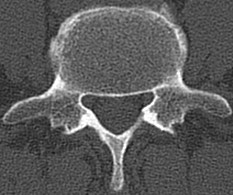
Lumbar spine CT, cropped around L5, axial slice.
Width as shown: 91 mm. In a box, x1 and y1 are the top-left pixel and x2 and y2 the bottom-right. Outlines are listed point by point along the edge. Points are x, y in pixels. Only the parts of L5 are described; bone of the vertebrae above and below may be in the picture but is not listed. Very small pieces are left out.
The slice cuts L5 through the vertebral body, both pedicles, both transverse processes, both laminae with the pars regions and the spinous process.
Position of the vertebral body of L5: box x1=49 y1=3 x2=189 y2=98.
Position of the right pedicle of L5: box x1=44 y1=80 x2=82 y2=102.
The left pedicle of L5 is at box x1=153 y1=74 x2=189 y2=99.
Right transverse process of L5: box x1=0 y1=94 x2=52 y2=126.
The left transverse process of L5 is at box x1=181 y1=89 x2=232 y2=118.
Position of the right lamina and pars region of L5: box x1=44 y1=102 x2=118 y2=150.
The left lamina and pars region of L5 is at outline 155,98 183,99 186,107 189,107 184,123 174,127 175,137 144,122 135,130 126,150 118,150 118,133 131,127 138,119 141,109.
The spinous process of L5 is at box x1=109 y1=150 x2=126 y2=191.